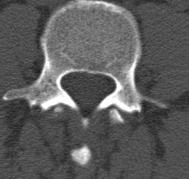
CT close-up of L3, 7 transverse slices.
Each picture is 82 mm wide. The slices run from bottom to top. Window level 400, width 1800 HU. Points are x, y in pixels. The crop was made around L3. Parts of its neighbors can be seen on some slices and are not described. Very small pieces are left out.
Image 1, axial, parts of L3: right inferior articular process of L3 at (59, 109); left inferior articular process of L3 at (115, 116); spinous process of L3 at (82, 156).
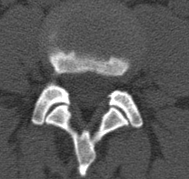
Image 2, axial, parts of L3: right lamina of L3 at (65, 125); left lamina of L3 at (106, 126); right inferior articular process of L3 at (57, 115); left inferior articular process of L3 at (118, 119); spinous process of L3 at (84, 147).
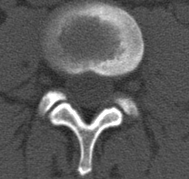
Image 3, axial, parts of L3: vertebral body of L3 at (126, 54); right lamina of L3 at (71, 118); left lamina of L3 at (109, 117); right inferior articular process of L3 at (56, 113); spinous process of L3 at (86, 143).
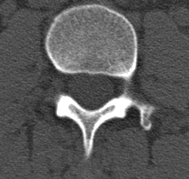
Image 4, axial, parts of L3: vertebral body of L3 at (94, 39); right lamina of L3 at (66, 106); left lamina of L3 at (116, 107); spinous process of L3 at (88, 140).
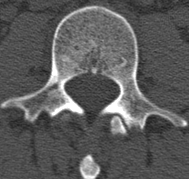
Image 5, axial, parts of L3: vertebral body of L3 at (94, 39); right pedicle of L3 at (56, 84); left pedicle of L3 at (128, 85); right transverse process of L3 at (24, 102); left transverse process of L3 at (153, 110); left superior articular process of L3 at (131, 121); right lamina and pars region of L3 at (53, 105); left lamina and pars region of L3 at (122, 106).
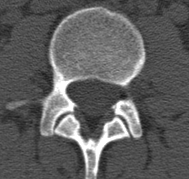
Image 6, axial, parts of L3: vertebral body of L3 at (94, 42); right pedicle of L3 at (60, 82); right transverse process of L3 at (13, 105); right superior articular process of L3 at (62, 104); left superior articular process of L3 at (125, 108); right lamina and pars region of L3 at (45, 103).
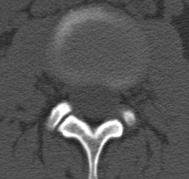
Image 7, axial, parts of L3: vertebral body of L3 at (75, 18); right superior articular process of L3 at (63, 108); left superior articular process of L3 at (129, 117).
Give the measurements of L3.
- Widths on image 5: right pedicle about 8 mm, left pedicle about 8 mm.
- The interpedicular distance on image 5 is about 23 mm.
- The vertebral body measures about 38 mm across at its waist and 30 mm from front to back.